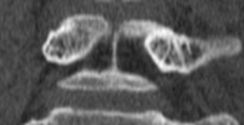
CT close-up of L4, coronal slice.
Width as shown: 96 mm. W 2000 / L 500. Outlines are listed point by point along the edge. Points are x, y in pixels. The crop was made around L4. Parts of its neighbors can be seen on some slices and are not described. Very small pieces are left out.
Vertebral body of L4: outline 70,14 103,14 114,21 114,32 118,30 121,19 154,19 165,27 155,30 141,42 122,42 118,47 120,52 117,53 123,69 152,78 161,86 161,91 52,93 55,82 72,75 78,65 86,62 104,66 114,57 107,44 103,42 102,48 93,50 95,45 84,39 88,35 62,30 60,21.
The right pedicle of L4 is at outline 60,23 63,30 89,35 84,38 94,43 95,48 88,54 88,59 83,59 87,60 86,63 82,61 79,65 58,68 56,63 47,63 43,60 39,49 43,45 46,32 55,29.
Left pedicle of L4: outline 166,26 189,37 196,52 207,64 194,73 162,73 158,70 140,42 154,30.
Left transverse process of L4: outline 228,32 241,38 243,44 243,55 207,63 196,53 189,38 186,36 205,38 221,33 224,36.
- The slice cuts L4 through the vertebral body, both pedicles and the left transverse process.
- On this slice the right pedicle is about 20 mm wide and the left pedicle about 18 mm.
- The interpedicular distance on this slice is about 24 mm.